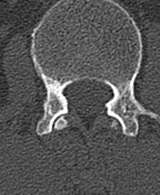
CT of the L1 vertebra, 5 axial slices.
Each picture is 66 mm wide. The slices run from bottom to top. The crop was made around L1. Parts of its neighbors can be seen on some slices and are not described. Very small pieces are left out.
Image 1, axial, parts of L1: the right inferior articular process.
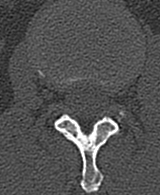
Image 2, axial, parts of L1: both laminae, the left inferior articular process and the spinous process.
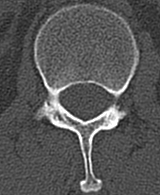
Image 3, axial, parts of L1: the vertebral body, the right pedicle, the right lamina and pars region, the left lamina and the spinous process.
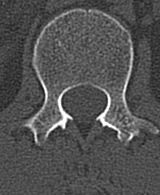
Image 4, axial, parts of L1: the vertebral body, both pedicles, both transverse processes, both superior articular processes and both laminae with the pars regions.
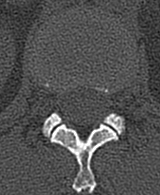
Image 5, axial, parts of L1: both superior articular processes.
Summary: Width of the right pedicle on image 4: about 8 mm. The bony canal measures about 14 mm from front to back in the midline. The vertebral body measures about 41 mm across at its waist and 31 mm from front to back.